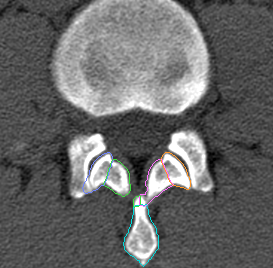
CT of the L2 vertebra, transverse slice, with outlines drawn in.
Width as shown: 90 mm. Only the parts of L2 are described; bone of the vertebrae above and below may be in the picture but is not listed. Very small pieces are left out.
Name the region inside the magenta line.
The left lamina of L2.
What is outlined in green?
The right lamina of L2.
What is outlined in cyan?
The spinous process of L2.
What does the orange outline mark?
The left inferior articular process of L2.
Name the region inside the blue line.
The right inferior articular process of L2.